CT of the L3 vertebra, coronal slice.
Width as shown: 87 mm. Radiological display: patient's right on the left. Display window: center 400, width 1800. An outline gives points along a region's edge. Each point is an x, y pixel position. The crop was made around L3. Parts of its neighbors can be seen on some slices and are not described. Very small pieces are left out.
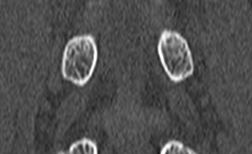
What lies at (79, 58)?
The right pedicle of L3.
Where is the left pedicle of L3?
Outline 162,30 178,31 189,42 195,72 187,80 173,83 160,64 156,46.
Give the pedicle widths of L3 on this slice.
Widths on this slice: right pedicle about 13 mm, left pedicle about 11 mm.